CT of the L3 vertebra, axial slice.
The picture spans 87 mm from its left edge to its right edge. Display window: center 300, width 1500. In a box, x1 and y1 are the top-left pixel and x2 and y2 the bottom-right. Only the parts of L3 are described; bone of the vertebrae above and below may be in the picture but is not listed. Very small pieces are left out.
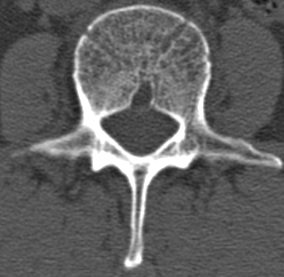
Of L3, the slice shows the vertebral body, both pedicles, both transverse processes, both laminae with the pars regions and the spinous process. On this slice the right pedicle is about 7 mm wide and the left pedicle about 9 mm.
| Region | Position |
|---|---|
| vertebral body of L3 | box x1=72 y1=4 x2=213 y2=117 |
| right pedicle of L3 | box x1=66 y1=104 x2=108 y2=136 |
| left pedicle of L3 | box x1=171 y1=107 x2=219 y2=139 |
| right transverse process of L3 | box x1=23 y1=137 x2=57 y2=156 |
| left transverse process of L3 | box x1=217 y1=134 x2=283 y2=169 |
| right lamina and pars region of L3 | box x1=52 y1=134 x2=139 y2=183 |
| left lamina and pars region of L3 | box x1=137 y1=137 x2=221 y2=185 |
| spinous process of L3 | box x1=123 y1=183 x2=149 y2=270 |